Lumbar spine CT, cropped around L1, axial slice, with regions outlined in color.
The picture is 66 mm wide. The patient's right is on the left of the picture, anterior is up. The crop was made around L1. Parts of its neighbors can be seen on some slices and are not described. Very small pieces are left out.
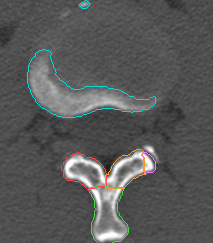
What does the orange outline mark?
The left lamina of L1.
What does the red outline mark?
The right lamina of L1.
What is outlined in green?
The spinous process of L1.
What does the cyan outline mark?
The vertebral body of L1.
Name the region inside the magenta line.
The left inferior articular process of L1.